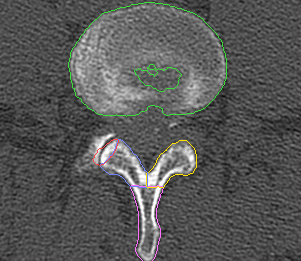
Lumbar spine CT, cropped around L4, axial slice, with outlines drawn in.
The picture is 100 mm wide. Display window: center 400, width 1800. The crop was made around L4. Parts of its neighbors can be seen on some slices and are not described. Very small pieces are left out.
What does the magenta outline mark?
The spinous process of L4.
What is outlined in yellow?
The left lamina of L4.
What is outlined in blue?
The right lamina of L4.
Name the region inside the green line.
The vertebral body of L4.
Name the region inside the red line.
The right inferior articular process of L4.